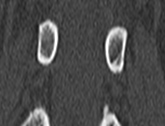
CT of the L1 vertebra, coronal slice.
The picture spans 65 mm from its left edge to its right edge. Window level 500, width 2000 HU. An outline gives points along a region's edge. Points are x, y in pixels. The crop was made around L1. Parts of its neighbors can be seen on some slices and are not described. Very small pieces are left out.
- Parts of L1 on this slice: both pedicles.
- Widths on this slice: right pedicle about 8 mm, left pedicle about 9 mm.
- The interpedicular distance on this slice is about 19 mm.
Right pedicle of L1: outline (45, 20) (55, 22) (59, 31) (58, 50) (48, 66) (38, 63) (36, 58) (38, 26).
Left pedicle of L1: outline (115, 26) (128, 31) (125, 65) (119, 75) (109, 70) (104, 51) (107, 32).